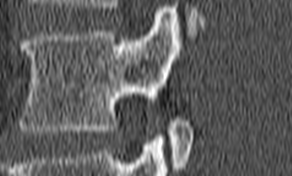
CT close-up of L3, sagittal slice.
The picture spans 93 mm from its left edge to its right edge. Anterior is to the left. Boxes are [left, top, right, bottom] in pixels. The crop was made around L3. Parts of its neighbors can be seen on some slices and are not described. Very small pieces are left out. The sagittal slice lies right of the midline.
Findings: Parts of L3 on this slice: the vertebral body, the right pedicle, the right superior articular process, the right lamina and pars region and the right inferior articular process.
Position of the vertebral body of L3: box [16, 31, 121, 131].
Right pedicle of L3: box [115, 40, 141, 98].
The right superior articular process of L3 appears in 2 pieces: box [142, 0, 184, 56]; box [193, 9, 204, 38].
Right lamina and pars region of L3, in 2 parts: box [140, 37, 180, 103]; box [168, 115, 193, 131].
Position of the right inferior articular process of L3: box [167, 126, 195, 174].